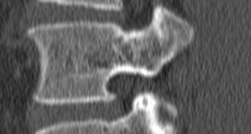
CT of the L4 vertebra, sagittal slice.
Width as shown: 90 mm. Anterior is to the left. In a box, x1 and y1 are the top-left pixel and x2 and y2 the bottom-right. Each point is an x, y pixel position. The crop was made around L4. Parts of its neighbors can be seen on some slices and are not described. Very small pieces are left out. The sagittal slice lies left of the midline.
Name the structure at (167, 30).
The left superior articular process of L4.
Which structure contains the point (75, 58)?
The vertebral body of L4.
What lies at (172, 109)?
The left inferior articular process of L4.
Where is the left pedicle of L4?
Box x1=113 y1=29 x2=141 y2=75.